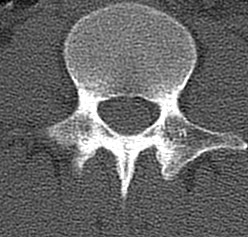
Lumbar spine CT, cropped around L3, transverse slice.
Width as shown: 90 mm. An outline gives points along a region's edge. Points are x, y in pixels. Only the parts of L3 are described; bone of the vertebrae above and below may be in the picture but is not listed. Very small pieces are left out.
Vertebral body of L3: outline (125, 2) (164, 11) (192, 35) (198, 59) (179, 105) (159, 108) (125, 98) (77, 104) (61, 56) (63, 40) (84, 14).
The right pedicle of L3 is at outline (82, 101) (97, 104) (99, 114) (107, 126) (58, 123) (70, 115).
The left pedicle of L3 is at outline (172, 105) (179, 105) (183, 113) (194, 124) (192, 133) (168, 127) (152, 127) (159, 116) (160, 108).
Right transverse process of L3: outline (57, 122) (54, 135) (48, 137) (44, 128).
The left transverse process of L3 is at outline (194, 125) (213, 131) (236, 134) (247, 144) (247, 148) (242, 151) (220, 149) (199, 154) (192, 135).
The right superior articular process of L3 is at outline (77, 152) (89, 158) (84, 164) (81, 174) (72, 166) (72, 156).
Left superior articular process of L3: outline (167, 162) (180, 170) (175, 179) (168, 181) (164, 179) (161, 173) (162, 164).
Right lamina and pars region of L3: outline (61, 122) (101, 127) (108, 125) (115, 131) (127, 135) (126, 153) (110, 152) (102, 148) (93, 157) (86, 158) (74, 148) (61, 149) (53, 140) (54, 132).
Left lamina and pars region of L3: outline (150, 126) (191, 132) (199, 157) (180, 170) (168, 162) (161, 168) (153, 148) (137, 157) (126, 155) (127, 135) (139, 133).
Spinous process of L3: outline (112, 152) (137, 157) (134, 175) (123, 202) (116, 172) (116, 159).
- Of L3, the slice shows the vertebral body, both pedicles, both transverse processes, both superior articular processes, both laminae with the pars regions and the spinous process.
- Widths on this slice: right pedicle about 7 mm, left pedicle about 8 mm.
- The interpedicular distance on this slice is about 21 mm.